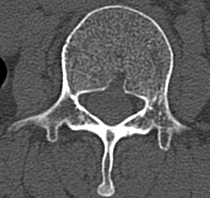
CT of the L3 vertebra, axial slice.
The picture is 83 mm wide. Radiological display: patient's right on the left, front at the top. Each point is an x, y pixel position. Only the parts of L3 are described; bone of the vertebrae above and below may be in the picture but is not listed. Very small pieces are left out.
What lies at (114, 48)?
The vertebral body of L3.
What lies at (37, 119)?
The right transverse process of L3.
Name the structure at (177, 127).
The left transverse process of L3.
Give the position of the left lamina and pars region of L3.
(141, 123).
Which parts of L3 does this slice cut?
The vertebral body, both pedicles, both transverse processes, both laminae with the pars regions and the spinous process.